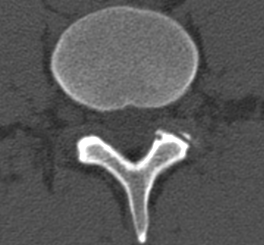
CT close-up of L4, transverse slice.
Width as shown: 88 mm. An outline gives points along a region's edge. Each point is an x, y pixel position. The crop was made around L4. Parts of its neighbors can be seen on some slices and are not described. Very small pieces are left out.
Position of the vertebral body of L4: outline (112, 4) (164, 11) (191, 32) (201, 70) (182, 101) (160, 110) (97, 113) (55, 86) (48, 55) (60, 31).
Position of the right lamina of L4: outline (88, 134) (101, 136) (135, 162) (137, 180) (121, 186) (102, 168) (77, 162) (75, 142) (78, 137).
Left lamina of L4: outline (159, 128) (171, 131) (188, 143) (183, 145) (187, 158) (161, 174) (155, 181) (137, 181) (135, 162) (146, 153) (154, 139) (154, 132).
Position of the spinous process of L4: outline (136, 180) (155, 181) (149, 204) (151, 223) (145, 244) (139, 244) (136, 240) (122, 186).
Of L4, the slice shows the vertebral body, both laminae and the spinous process.